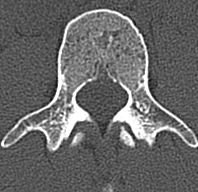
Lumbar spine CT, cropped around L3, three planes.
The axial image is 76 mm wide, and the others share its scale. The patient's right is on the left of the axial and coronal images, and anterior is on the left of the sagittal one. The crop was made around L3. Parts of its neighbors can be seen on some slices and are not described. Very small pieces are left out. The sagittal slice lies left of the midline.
Image 1, axial, parts of L3: the vertebral body, both pedicles, both transverse processes, both superior articular processes and both laminae with the pars regions.
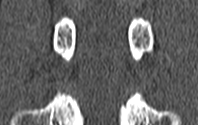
Image 2, coronal, parts of L3: both pedicles.
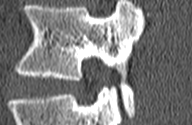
Image 3, sagittal, parts of L3: the vertebral body, the left pedicle, the left superior articular process, the left lamina and pars region and the left inferior articular process.
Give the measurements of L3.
Widths on image 1: right pedicle about 8 mm, left pedicle about 9 mm. On image 1 the pedicles lie about 19 mm apart.